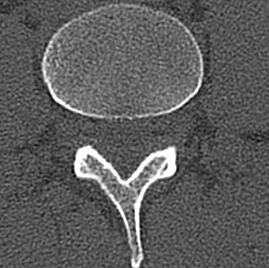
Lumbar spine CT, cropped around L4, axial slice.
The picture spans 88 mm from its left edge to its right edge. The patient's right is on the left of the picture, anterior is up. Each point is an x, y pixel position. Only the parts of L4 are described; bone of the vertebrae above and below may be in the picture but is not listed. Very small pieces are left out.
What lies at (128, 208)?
The spinous process of L4.
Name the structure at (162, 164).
The left lamina of L4.
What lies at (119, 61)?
The vertebral body of L4.
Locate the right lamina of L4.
(89, 164).
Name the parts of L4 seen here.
The vertebral body, both laminae and the spinous process.